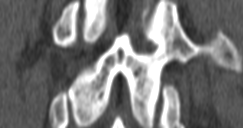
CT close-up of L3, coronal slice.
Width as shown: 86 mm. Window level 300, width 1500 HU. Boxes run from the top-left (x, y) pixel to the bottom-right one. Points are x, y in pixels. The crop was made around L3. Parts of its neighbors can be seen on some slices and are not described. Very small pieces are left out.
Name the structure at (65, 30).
The right superior articular process of L3.
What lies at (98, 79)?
The right lamina and pars region of L3.
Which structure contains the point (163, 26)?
The left superior articular process of L3.
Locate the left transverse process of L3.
Box (196, 31) to (242, 72).
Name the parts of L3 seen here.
The left transverse process, both superior articular processes, both laminae with the pars regions and both inferior articular processes.